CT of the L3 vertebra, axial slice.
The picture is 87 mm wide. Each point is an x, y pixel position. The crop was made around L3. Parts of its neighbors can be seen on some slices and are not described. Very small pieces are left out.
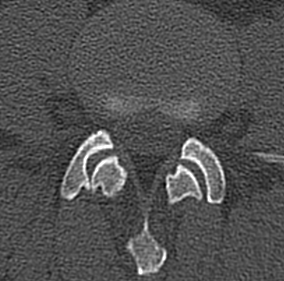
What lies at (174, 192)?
The left lamina of L3.
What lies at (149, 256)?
The spinous process of L3.
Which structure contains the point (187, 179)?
The left inferior articular process of L3.
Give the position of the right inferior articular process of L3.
(102, 172).